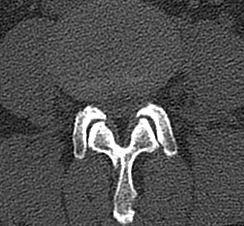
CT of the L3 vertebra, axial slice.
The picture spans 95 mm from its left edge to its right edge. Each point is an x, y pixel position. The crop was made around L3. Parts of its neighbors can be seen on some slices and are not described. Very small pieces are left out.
- Of L3, the slice shows both laminae, both inferior articular processes and the spinous process.
Position of the right lamina of L3: (111, 148).
Position of the left lamina of L3: (135, 147).
Right inferior articular process of L3: (98, 131).
The left inferior articular process of L3 is at (144, 127).
Position of the spinous process of L3: (124, 195).